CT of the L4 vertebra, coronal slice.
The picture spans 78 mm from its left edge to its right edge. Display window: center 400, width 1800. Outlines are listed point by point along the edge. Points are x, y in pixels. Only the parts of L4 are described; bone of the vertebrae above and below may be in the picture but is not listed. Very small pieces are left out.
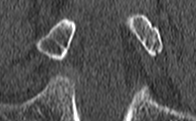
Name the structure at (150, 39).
The left pedicle of L4.
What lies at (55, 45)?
The right pedicle of L4.
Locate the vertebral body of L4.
Outline 128,13 144,14 152,24 143,24 142,25 150,28 140,28 140,30 145,30 134,36 127,29 128,20 125,14.
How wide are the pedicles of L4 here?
Widths on this slice: right pedicle about 12 mm, left pedicle about 10 mm.